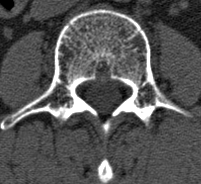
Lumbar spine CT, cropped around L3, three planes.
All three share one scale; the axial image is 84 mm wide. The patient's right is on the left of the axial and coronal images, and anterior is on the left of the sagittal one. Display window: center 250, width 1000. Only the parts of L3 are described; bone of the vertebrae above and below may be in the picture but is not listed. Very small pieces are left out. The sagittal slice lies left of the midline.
Image 1, axial, parts of L3: the vertebral body, both pedicles, both transverse processes and both laminae with the pars regions.
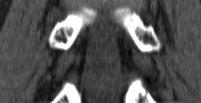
Image 2, coronal, parts of L3: the vertebral body and both pedicles.
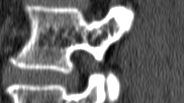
Image 3, sagittal, parts of L3: the vertebral body, the left pedicle, the left superior articular process, the left lamina and pars region and the left inferior articular process.
- On image 1 the right pedicle is about 11 mm wide and the left pedicle about 10 mm.
- On image 1 the pedicles lie about 22 mm apart.